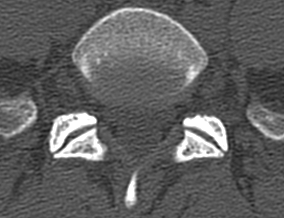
Lumbar spine CT, cropped around L5, axial slice.
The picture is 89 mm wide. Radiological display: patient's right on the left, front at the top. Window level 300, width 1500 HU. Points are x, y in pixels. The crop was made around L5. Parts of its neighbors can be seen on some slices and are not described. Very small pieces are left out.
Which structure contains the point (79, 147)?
The right inferior articular process of L5.
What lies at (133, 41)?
The vertebral body of L5.
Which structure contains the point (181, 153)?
The left lamina of L5.
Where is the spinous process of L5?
(132, 185).
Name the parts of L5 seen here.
The vertebral body, both laminae, both inferior articular processes and the spinous process.